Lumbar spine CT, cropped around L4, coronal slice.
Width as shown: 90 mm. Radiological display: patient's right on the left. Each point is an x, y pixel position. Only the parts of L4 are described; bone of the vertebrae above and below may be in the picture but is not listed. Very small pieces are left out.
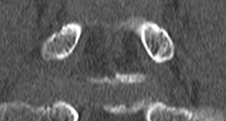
Vertebral body of L4, in 2 parts: (118, 78); (136, 23).
The right pedicle of L4 is at (61, 44).
Left pedicle of L4: (157, 42).
Findings: The slice cuts L4 through the vertebral body and both pedicles. On this slice the right pedicle is about 12 mm wide and the left pedicle about 12 mm. On this slice the pedicles lie about 25 mm apart.